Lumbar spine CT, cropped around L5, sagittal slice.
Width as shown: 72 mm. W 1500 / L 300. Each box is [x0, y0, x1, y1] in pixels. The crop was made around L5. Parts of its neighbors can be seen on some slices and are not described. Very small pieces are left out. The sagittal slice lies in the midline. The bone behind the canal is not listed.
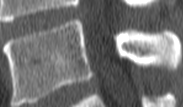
Parts of L5 on this slice: the vertebral body.
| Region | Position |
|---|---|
| vertebral body of L5 | box [1, 19, 95, 106] |